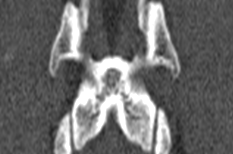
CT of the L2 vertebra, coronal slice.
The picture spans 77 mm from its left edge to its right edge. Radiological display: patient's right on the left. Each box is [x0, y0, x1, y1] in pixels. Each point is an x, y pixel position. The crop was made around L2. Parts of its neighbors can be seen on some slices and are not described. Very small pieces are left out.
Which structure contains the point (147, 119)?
The left inferior articular process of L2.
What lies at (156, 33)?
The left superior articular process of L2.
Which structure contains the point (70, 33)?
The right superior articular process of L2.
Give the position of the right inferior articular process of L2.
Box [64, 109, 90, 150].
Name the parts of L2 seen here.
Both superior articular processes, both laminae with the pars regions and both inferior articular processes.